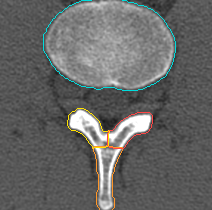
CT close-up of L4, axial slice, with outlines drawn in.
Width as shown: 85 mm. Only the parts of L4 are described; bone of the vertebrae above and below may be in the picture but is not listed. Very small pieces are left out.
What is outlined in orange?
The spinous process of L4.
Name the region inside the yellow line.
The right lamina of L4.
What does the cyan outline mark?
The vertebral body of L4.
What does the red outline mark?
The left lamina of L4.